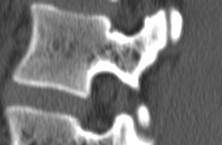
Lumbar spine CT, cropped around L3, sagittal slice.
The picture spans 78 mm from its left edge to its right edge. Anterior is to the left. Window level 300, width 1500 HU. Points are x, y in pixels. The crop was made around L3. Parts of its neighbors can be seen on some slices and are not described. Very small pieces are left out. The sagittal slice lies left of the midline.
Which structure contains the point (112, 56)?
The left pedicle of L3.
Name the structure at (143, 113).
The left inferior articular process of L3.
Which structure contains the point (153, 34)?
The left superior articular process of L3.
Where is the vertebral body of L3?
(62, 54).
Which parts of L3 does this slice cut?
The vertebral body, the left pedicle, the left superior articular process, the left lamina and pars region and the left inferior articular process.